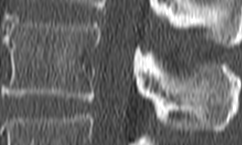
Lumbar spine CT, cropped around L3, sagittal slice.
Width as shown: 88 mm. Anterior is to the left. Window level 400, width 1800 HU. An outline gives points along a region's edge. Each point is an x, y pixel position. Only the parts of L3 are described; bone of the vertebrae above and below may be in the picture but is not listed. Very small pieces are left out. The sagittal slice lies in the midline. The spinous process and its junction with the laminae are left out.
Findings: Of L3, the slice shows the vertebral body. The body is about 30 mm high at the front, 25 mm centrally and 29 mm at the back. The bony canal measures about 13 mm from front to back in the midline.
The vertebral body of L3 is at outline 5,15 15,15 21,23 55,23 58,27 100,23 103,38 96,58 95,101 82,102 59,94 2,98 1,85 6,85 11,75 9,52 3,43.